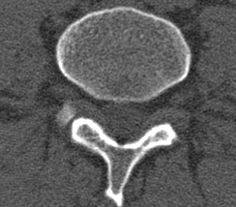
CT of the L4 vertebra, axial slice.
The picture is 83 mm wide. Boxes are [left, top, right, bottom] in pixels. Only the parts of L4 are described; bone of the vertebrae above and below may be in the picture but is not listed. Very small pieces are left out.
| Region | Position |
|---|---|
| vertebral body of L4 | box [56, 5, 191, 101] |
| right lamina of L4 | box [70, 117, 120, 158] |
| left lamina of L4 | box [120, 122, 178, 162] |
| spinous process of L4 | box [104, 156, 137, 206] |
The slice cuts L4 through the vertebral body, both laminae and the spinous process.